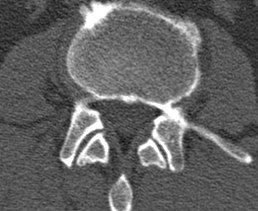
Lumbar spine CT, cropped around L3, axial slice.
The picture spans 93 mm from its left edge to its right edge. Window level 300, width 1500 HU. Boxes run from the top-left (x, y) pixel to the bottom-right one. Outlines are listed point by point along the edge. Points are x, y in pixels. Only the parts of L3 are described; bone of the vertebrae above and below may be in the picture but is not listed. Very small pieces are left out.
Position of the vertebral body of L3: box (65, 0) to (202, 106).
Position of the right pedicle of L3: box (74, 94) to (98, 110).
The left pedicle of L3 is at box (151, 100) to (185, 118).
Left transverse process of L3: outline 196,126 205,128 223,137 243,151 250,154 253,157 253,161 251,163 242,163 229,156 210,141 204,138 198,132.
Position of the right superior articular process of L3: box (59, 109) to (104, 168).
The left superior articular process of L3 is at box (151, 117) to (186, 173).
The right lamina and pars region of L3 is at outline 90,108 91,110 87,110 80,113 70,124 71,114 74,109 83,109 84,110.
Position of the left lamina and pars region of L3: outline 158,116 165,116 171,118 185,118 193,128 186,134 182,142 180,134 173,124 170,121 162,117.
- Parts of L3 on this slice: the vertebral body, both pedicles, the left transverse process, both superior articular processes and both laminae with the pars regions.